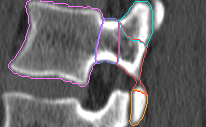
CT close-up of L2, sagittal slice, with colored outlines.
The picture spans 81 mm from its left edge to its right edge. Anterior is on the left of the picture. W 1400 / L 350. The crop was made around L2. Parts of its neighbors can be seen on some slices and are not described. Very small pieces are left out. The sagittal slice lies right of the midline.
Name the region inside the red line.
The right lamina and pars region of L2.
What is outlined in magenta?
The vertebral body of L2.
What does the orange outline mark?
The right inferior articular process of L2.
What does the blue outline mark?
The right pedicle of L2.
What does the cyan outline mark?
The right superior articular process of L2.